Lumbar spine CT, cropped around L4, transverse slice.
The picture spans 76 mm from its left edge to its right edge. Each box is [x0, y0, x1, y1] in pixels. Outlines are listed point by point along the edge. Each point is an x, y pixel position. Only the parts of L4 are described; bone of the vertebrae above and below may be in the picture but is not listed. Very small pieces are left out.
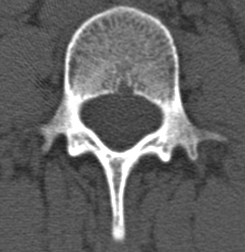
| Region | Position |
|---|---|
| vertebral body of L4 | box [63, 6, 180, 98] |
| right pedicle of L4 | box [46, 84, 95, 127] |
| left pedicle of L4 | box [146, 86, 196, 130] |
| right transverse process of L4 | box [24, 124, 48, 135] |
| left transverse process of L4 | box [193, 128, 227, 142] |
| right lamina and pars region of L4 | outline 48,127 90,128 107,146 119,151 118,178 106,181 102,167 89,153 69,157 62,136 43,153 43,135 47,133 |
| left lamina and pars region of L4 | box [118, 129, 200, 181] |
| spinous process of L4 | box [107, 178, 127, 242] |
Parts of L4 on this slice: the vertebral body, both pedicles, both transverse processes, both laminae with the pars regions and the spinous process. On this slice the pedicles lie about 24 mm apart.